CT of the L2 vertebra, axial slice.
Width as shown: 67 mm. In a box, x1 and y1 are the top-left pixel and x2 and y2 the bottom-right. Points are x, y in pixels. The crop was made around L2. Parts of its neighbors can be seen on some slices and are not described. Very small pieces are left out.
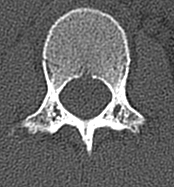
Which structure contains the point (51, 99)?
The right pedicle of L2.
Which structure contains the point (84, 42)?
The vertebral body of L2.
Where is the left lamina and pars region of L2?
Box x1=88 y1=105 x2=143 y2=134.